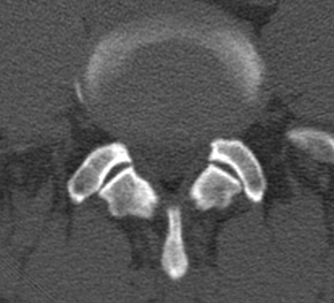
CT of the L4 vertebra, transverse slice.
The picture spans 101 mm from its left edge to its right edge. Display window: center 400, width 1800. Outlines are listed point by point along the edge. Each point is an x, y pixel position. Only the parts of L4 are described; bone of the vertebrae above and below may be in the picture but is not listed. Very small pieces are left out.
Position of the vertebral body of L4: outline 195,9 247,36 259,52 267,72 254,106 237,93 209,52 180,41 142,47 128,78 113,80 99,104 88,107 81,102 75,80 83,93 91,46 106,28 136,15.
Position of the right lamina of L4: outline 137,171 153,185 161,199 156,217 150,221 132,216 116,220 108,212 118,210 130,201 138,187.
Position of the left lamina of L4: outline 202,170 202,179 208,195 226,211 209,210 199,213 188,196 188,188.
Position of the right inferior articular process of L4: outline 131,165 137,170 138,188 123,208 107,212 98,191 124,166.
Left inferior articular process of L4: outline 210,163 229,171 242,184 242,194 234,197 228,209 217,205 205,189 202,170.
Spinous process of L4: outline 170,220 185,224 184,237 191,265 188,274 181,280 172,280 162,268 159,268 163,233 168,228 167,221.
The slice cuts L4 through the vertebral body, both laminae, both inferior articular processes and the spinous process.